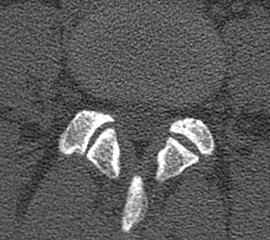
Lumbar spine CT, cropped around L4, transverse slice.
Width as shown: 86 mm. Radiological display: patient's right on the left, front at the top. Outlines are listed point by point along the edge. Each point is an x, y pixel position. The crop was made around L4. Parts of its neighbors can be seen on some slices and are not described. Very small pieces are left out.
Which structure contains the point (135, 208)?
The spinous process of L4.
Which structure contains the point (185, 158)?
The left inferior articular process of L4.
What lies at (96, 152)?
The right inferior articular process of L4.
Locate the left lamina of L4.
Outline 166,144 178,165 185,171 173,180 156,184 155,158.